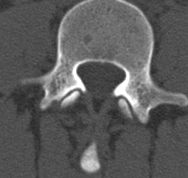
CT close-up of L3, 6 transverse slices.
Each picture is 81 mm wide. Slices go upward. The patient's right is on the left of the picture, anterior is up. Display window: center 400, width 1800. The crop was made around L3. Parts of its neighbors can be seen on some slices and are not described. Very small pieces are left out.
Image 1, axial, parts of L3: both inferior articular processes and the spinous process.
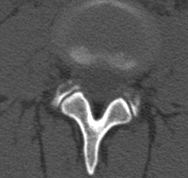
Image 2, axial, parts of L3: both laminae, both inferior articular processes and the spinous process.
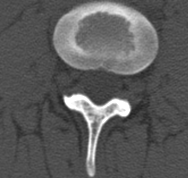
Image 3, axial, parts of L3: the vertebral body, both laminae and the spinous process.
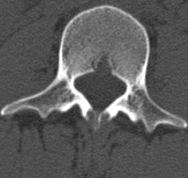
Image 4, axial, parts of L3: the vertebral body, both pedicles, both transverse processes and both laminae with the pars regions.
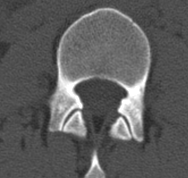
Image 5, axial, parts of L3: the vertebral body, both pedicles, both superior articular processes and both laminae with the pars regions.
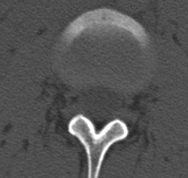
Image 6, axial, parts of L3: the vertebral body.
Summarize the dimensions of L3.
Widths on image 4: right pedicle about 9 mm, left pedicle about 9 mm. The interpedicular distance on image 4 is about 21 mm. The body is about 40 mm wide and 29 mm deep at mid-height.